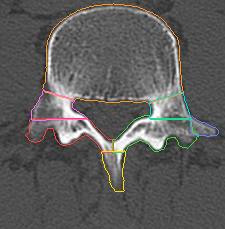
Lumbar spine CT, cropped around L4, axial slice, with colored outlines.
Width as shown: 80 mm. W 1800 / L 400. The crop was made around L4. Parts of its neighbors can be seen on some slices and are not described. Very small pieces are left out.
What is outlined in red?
The right lamina and pars region of L4.
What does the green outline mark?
The left lamina and pars region of L4.
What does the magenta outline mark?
The right pedicle of L4.
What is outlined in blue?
The left transverse process of L4.
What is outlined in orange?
The vertebral body of L4.
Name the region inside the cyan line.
The left pedicle of L4.
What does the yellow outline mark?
The spinous process of L4.